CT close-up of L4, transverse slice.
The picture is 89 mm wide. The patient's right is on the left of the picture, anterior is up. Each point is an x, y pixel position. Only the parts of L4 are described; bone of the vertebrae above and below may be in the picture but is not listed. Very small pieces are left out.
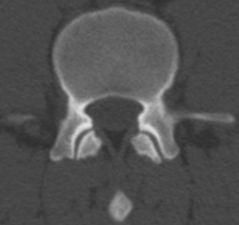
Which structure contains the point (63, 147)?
The right superior articular process of L4.
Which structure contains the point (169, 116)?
The left lamina and pars region of L4.
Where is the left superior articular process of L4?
(147, 121).
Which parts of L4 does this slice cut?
The vertebral body, both pedicles, both transverse processes, both superior articular processes and both laminae with the pars regions.